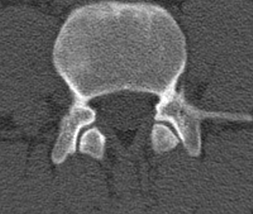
CT of the L4 vertebra, transverse slice.
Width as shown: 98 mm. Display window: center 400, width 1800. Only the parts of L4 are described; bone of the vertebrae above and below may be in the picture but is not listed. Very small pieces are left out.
Findings: The slice cuts L4 through the vertebral body, both pedicles, the left transverse process and both superior articular processes. On this slice the pedicles lie about 27 mm apart.